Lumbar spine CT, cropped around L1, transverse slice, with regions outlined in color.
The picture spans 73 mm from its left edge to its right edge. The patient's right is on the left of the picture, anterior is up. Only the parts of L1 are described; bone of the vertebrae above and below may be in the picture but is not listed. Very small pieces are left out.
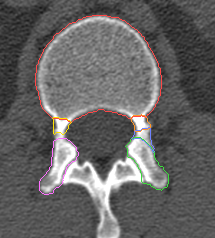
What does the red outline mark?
The vertebral body of L1.
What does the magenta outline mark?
The right superior articular process of L1.
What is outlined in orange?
The left pedicle of L1.
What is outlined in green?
The left superior articular process of L1.
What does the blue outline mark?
The left lamina and pars region of L1.
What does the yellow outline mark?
The right pedicle of L1.